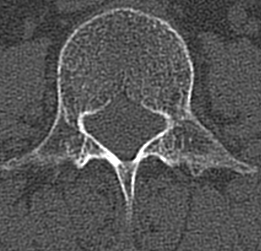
CT of the L3 vertebra, axial slice.
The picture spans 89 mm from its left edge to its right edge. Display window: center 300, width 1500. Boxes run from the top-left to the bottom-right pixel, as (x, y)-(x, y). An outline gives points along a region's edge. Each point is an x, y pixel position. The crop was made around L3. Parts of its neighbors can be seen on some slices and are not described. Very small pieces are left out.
The vertebral body of L3 is at box (55, 7)-(196, 118).
Position of the right pedicle of L3: box (43, 109)-(93, 143).
Position of the left pedicle of L3: box (154, 112)-(212, 141).
Position of the right transverse process of L3: outline (41, 143) (44, 143) (45, 164) (26, 163) (12, 171) (2, 170) (2, 164) (5, 161) (28, 154).
Position of the left transverse process of L3: outline (210, 134) (232, 156) (255, 165) (258, 172) (250, 175) (220, 166) (208, 168) (208, 157) (212, 149) (207, 141).
Position of the right lamina and pars region of L3: box (43, 137)-(126, 174).
Position of the left lamina and pars region of L3: box (126, 137)-(210, 177).
Position of the spinous process of L3: box (113, 168)-(137, 220).
Parts of L3 on this slice: the vertebral body, both pedicles, both transverse processes, both laminae with the pars regions and the spinous process. The interpedicular distance on this slice is about 27 mm.